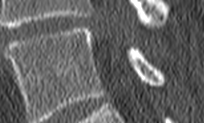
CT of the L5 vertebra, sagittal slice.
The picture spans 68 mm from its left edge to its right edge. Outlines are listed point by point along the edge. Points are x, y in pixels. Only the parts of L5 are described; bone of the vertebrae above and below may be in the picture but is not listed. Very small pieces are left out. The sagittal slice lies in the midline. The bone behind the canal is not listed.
The slice cuts L5 through the vertebral body. Midline anteroposterior diameter of the bony canal: about 11 mm.
Vertebral body of L5: outline (68, 26) (93, 30) (93, 51) (105, 94) (67, 104) (46, 122) (23, 122) (27, 112) (21, 90) (2, 51) (19, 38) (58, 35) (67, 32).